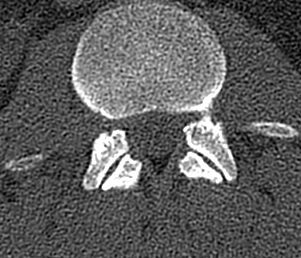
Lumbar spine CT, cropped around L3, transverse slice.
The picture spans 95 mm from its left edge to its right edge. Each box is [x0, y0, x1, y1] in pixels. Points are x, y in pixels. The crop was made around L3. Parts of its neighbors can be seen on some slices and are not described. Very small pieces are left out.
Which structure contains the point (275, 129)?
The left transverse process of L3.
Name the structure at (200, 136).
The left superior articular process of L3.
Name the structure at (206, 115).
The left pedicle of L3.
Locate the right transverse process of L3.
Box [5, 155, 44, 171].
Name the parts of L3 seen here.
The vertebral body, the left pedicle, both transverse processes, both superior articular processes and the left lamina and pars region.